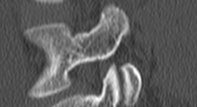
Lumbar spine CT, cropped around L5, sagittal slice.
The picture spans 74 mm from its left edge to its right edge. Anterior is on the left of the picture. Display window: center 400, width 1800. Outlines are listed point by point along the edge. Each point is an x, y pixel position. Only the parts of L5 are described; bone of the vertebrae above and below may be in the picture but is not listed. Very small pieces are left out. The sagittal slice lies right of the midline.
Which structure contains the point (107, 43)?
The right lamina and pars region of L5.
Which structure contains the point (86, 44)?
The right pedicle of L5.
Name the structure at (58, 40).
The vertebral body of L5.
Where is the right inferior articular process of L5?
Outline 139,69 143,81 139,98 135,106 124,106 123,82 120,70.